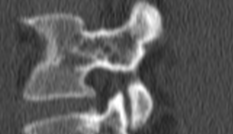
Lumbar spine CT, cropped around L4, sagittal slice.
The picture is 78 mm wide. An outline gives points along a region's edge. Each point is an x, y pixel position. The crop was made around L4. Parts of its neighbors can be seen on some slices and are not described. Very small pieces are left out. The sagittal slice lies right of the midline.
Position of the vertebral body of L4: outline (56, 13) (81, 17) (89, 29) (87, 82) (95, 95) (24, 100) (22, 89) (43, 50) (34, 31) (20, 20).
The right pedicle of L4 is at outline (102, 27) (116, 29) (114, 72) (100, 68) (90, 72) (87, 64) (86, 37) (89, 28) (93, 31).
Right superior articular process of L4: outline (137, 0) (156, 5) (163, 15) (163, 39) (146, 49) (133, 44) (123, 31) (131, 6).
Position of the right lamina and pars region of L4: outline (121, 26) (134, 44) (146, 49) (139, 68) (139, 76) (149, 91) (127, 88) (127, 76) (123, 72) (114, 72) (116, 29).
The right inferior articular process of L4 is at outline (127, 88) (150, 91) (154, 98) (154, 112) (148, 124) (140, 130) (132, 130) (130, 127).
Findings: Of L4, the slice shows the vertebral body, the right pedicle, the right superior articular process, the right lamina and pars region and the right inferior articular process.